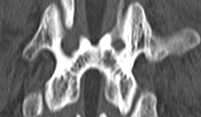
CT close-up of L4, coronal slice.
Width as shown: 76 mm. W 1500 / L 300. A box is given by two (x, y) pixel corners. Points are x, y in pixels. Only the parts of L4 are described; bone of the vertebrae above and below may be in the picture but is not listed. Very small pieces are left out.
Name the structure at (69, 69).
The right lamina and pars region of L4.
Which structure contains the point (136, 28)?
The left superior articular process of L4.
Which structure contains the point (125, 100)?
The left inferior articular process of L4.
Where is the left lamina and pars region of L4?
Box (95, 31)-(169, 103).
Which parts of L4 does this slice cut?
The left transverse process, both superior articular processes, both laminae with the pars regions and both inferior articular processes.